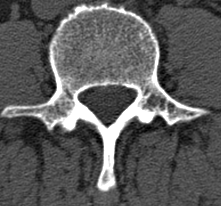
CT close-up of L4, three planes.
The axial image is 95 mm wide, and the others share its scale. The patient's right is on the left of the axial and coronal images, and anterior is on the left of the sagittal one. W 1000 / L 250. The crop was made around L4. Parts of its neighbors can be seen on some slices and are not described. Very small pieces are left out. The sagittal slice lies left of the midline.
Image 1, axial, parts of L4: the vertebral body, both pedicles, both transverse processes, both laminae with the pars regions and the spinous process.
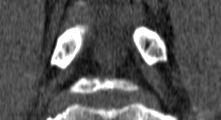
Image 2, coronal, parts of L4: the vertebral body and both pedicles.
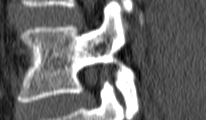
Image 3, sagittal, parts of L4: the vertebral body, the left pedicle, the left superior articular process, the left lamina and pars region and the left inferior articular process.
- On image 1 the right pedicle is about 10 mm wide and the left pedicle about 11 mm.
- On image 1 the pedicles lie about 25 mm apart.
- The bony canal measures about 16 mm from front to back in the midline.